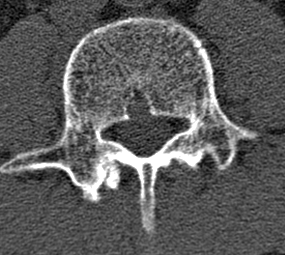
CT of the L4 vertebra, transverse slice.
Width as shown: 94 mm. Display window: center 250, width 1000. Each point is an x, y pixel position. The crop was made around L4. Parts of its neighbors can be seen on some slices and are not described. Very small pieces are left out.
The vertebral body of L4 is at (138, 65).
Right pedicle of L4: (76, 133).
The left pedicle of L4 is at (211, 116).
Right transverse process of L4: (52, 156).
Left transverse process of L4: (240, 134).
Position of the right superior articular process of L4: (90, 188).
Right lamina and pars region of L4: (92, 162).
Left lamina and pars region of L4: (188, 150).
Spinous process of L4: (147, 200).
Of L4, the slice shows the vertebral body, both pedicles, both transverse processes, the right superior articular process, both laminae with the pars regions and the spinous process.